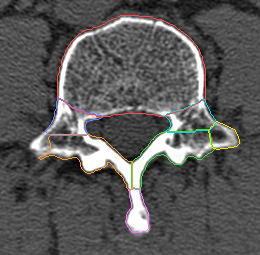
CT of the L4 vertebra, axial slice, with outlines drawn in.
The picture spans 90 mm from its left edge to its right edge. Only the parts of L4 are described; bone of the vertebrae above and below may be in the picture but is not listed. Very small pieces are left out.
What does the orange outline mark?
The right lamina and pars region of L4.
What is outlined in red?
The vertebral body of L4.
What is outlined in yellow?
The left transverse process of L4.
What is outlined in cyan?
The left pedicle of L4.
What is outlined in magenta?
The spinous process of L4.
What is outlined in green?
The left lamina and pars region of L4.
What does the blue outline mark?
The right pedicle of L4.